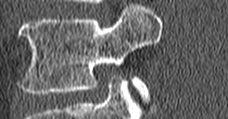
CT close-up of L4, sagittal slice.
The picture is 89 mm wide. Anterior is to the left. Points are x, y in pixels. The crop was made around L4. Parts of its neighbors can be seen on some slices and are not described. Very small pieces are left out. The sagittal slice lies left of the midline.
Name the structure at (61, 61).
The vertebral body of L4.
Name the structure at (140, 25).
The left superior articular process of L4.
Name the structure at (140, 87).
The left inferior articular process of L4.
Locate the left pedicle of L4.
(103, 40).
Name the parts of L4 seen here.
The vertebral body, the left pedicle, the left superior articular process, the left lamina and pars region and the left inferior articular process.